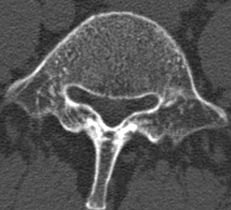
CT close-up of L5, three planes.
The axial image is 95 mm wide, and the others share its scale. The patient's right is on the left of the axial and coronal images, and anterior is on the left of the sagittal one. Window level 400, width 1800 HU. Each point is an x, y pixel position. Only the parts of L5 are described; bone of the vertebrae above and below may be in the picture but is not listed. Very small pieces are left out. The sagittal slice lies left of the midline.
Image 1, axial, parts of L5: vertebral body of L5 at (123, 55); right pedicle of L5 at (46, 78); left pedicle of L5 at (177, 96); right transverse process of L5 at (21, 92); left transverse process of L5 at (200, 114); right lamina and pars region of L5 at (77, 117); left lamina and pars region of L5 at (157, 122); spinous process of L5 at (107, 152).
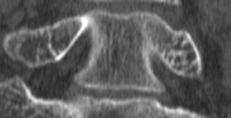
Image 2, coronal, parts of L5: vertebral body of L5 at (123, 43); right pedicle of L5 at (74, 27); left pedicle of L5 at (180, 54); right transverse process of L5 at (20, 45); right lamina and pars region of L5 at (46, 53).
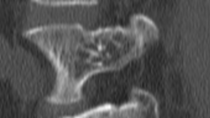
Image 3, sagittal, parts of L5: vertebral body of L5 at (63, 45); left pedicle of L5 at (93, 59); left superior articular process of L5 at (137, 16); left lamina and pars region of L5 at (126, 44).
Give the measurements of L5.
The bony canal measures about 10 mm from front to back in the midline.